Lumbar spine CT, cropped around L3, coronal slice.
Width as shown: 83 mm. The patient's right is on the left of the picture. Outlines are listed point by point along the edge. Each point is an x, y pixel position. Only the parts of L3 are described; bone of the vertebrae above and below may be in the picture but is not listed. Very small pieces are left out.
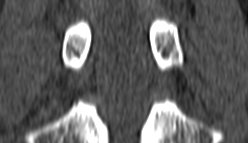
The right pedicle of L3 is at outline (76, 23) (90, 25) (92, 42) (84, 66) (72, 72) (64, 66) (61, 48) (64, 32).
Position of the left pedicle of L3: outline (154, 20) (168, 20) (177, 26) (184, 54) (180, 68) (165, 71) (158, 68) (149, 43) (149, 29).
Findings: Parts of L3 on this slice: both pedicles. The interpedicular distance on this slice is about 20 mm.